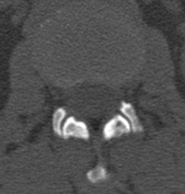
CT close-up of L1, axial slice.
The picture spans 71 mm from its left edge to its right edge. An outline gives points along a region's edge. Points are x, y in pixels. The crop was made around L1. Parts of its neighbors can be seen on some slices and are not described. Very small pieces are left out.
- Parts of L1 on this slice: both laminae, both inferior articular processes and the spinous process.
The right lamina of L1 is at outline (75, 119) (80, 119) (88, 125) (90, 137) (87, 140) (66, 140) (74, 126).
Left lamina of L1: outline (115, 116) (123, 136) (109, 141) (104, 140) (102, 135) (104, 123).
Right inferior articular process of L1: outline (71, 116) (75, 117) (74, 127) (65, 139) (61, 136) (62, 125) (65, 119).
Position of the left inferior articular process of L1: outline (116, 116) (124, 116) (130, 122) (131, 132) (128, 135) (123, 135).
The spinous process of L1 is at outline (98, 164) (103, 164) (111, 177) (106, 182) (89, 183) (86, 179) (86, 173).